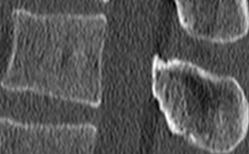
CT of the L1 vertebra, sagittal slice.
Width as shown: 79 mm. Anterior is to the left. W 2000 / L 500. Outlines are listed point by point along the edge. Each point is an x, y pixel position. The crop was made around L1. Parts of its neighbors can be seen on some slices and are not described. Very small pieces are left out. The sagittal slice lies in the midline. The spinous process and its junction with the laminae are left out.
Vertebral body of L1: outline 14,9 109,16 101,108 0,88.
The slice cuts L1 through the vertebral body. Midline anteroposterior diameter of the bony canal: about 15 mm.